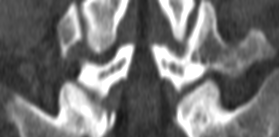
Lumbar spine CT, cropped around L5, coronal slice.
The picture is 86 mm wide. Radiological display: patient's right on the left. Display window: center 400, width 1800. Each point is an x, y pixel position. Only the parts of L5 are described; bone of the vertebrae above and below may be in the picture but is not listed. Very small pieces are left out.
Parts of L5 on this slice: the left transverse process, both superior articular processes, both laminae with the pars regions and the right inferior articular process.
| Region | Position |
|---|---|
| left transverse process of L5 | (255, 46) |
| right superior articular process of L5 | (69, 31) |
| left superior articular process of L5 | (206, 30) |
| right lamina and pars region of L5 | (101, 76) |
| left lamina and pars region of L5 | (194, 64) |
| right inferior articular process of L5 | (99, 95) |